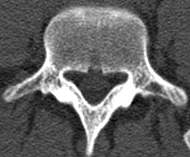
CT close-up of L5, three planes.
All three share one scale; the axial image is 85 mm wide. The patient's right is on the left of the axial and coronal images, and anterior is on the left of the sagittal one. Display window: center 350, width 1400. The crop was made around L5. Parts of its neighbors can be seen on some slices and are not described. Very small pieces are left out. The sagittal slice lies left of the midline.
Image 1, axial, parts of L5: the vertebral body, both pedicles, both transverse processes, both laminae with the pars regions and the spinous process.
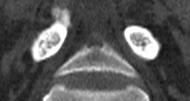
Image 2, coronal, parts of L5: the vertebral body, both pedicles, the right transverse process and the right superior articular process.
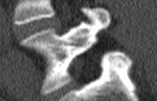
Image 3, sagittal, parts of L5: the vertebral body, the left pedicle, the left superior articular process and the left lamina and pars region.
Summary: Midline anteroposterior diameter of the bony canal: about 12 mm.